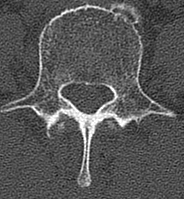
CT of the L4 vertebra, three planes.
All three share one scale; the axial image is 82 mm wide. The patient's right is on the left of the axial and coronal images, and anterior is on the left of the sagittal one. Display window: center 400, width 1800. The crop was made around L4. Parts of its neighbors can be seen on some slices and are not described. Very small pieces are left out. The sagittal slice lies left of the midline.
Image 1, axial, parts of L4: the vertebral body, both pedicles, both transverse processes, both laminae with the pars regions and the spinous process.
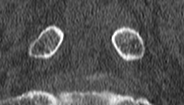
Image 2, coronal, parts of L4: the vertebral body and both pedicles.
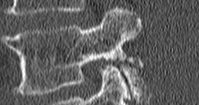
Image 3, sagittal, parts of L4: the vertebral body, the left pedicle, the left superior articular process, the left lamina and pars region and the left inferior articular process.
- On image 1 the right pedicle is about 13 mm wide and the left pedicle about 13 mm.
- On image 1 the pedicles lie about 22 mm apart.
- Midline anteroposterior diameter of the bony canal: about 12 mm.